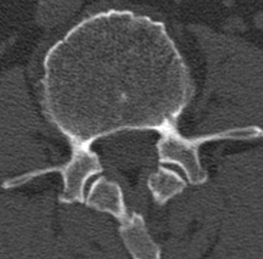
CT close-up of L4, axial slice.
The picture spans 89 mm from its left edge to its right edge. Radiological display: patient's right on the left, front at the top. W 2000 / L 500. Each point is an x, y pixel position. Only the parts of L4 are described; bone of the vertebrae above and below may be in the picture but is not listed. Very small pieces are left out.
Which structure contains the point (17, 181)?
The right transverse process of L4.
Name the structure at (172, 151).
The left superior articular process of L4.
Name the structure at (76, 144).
The right pedicle of L4.
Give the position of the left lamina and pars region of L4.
(190, 142).